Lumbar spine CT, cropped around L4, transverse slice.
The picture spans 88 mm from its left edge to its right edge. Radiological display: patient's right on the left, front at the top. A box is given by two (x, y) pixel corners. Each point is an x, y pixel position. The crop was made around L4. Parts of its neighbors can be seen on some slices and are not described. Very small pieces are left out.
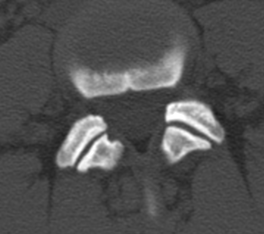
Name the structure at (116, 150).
The right lamina of L4.
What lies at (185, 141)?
The left inferior articular process of L4.
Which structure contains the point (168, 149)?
The left lamina of L4.
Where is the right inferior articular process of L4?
Box (76, 134)-(113, 173).
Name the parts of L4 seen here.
Both laminae, both inferior articular processes and the spinous process.